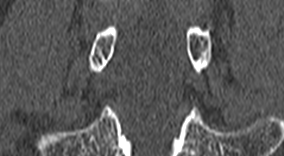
Lumbar spine CT, cropped around L3, coronal slice.
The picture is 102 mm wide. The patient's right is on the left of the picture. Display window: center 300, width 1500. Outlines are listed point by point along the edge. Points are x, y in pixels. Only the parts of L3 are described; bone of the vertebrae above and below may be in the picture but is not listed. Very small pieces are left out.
The slice cuts L3 through both pedicles. Widths on this slice: right pedicle about 9 mm, left pedicle about 9 mm. On this slice the pedicles lie about 26 mm apart.
Position of the right pedicle of L3: outline 115,26 118,29 118,40 114,55 108,66 97,74 90,71 88,67 91,44 97,32 105,27.
Left pedicle of L3: outline 187,27 202,27 211,32 212,58 208,68 201,74 194,71 187,56 185,39.